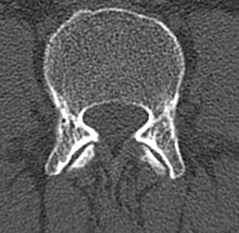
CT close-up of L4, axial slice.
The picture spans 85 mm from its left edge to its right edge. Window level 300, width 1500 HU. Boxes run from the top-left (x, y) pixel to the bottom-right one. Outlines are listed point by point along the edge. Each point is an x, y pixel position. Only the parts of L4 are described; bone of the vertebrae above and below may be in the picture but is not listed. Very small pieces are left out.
Vertebral body of L4: box (43, 6) to (186, 112).
The right pedicle of L4 is at box (56, 108) to (85, 126).
The left pedicle of L4 is at box (147, 103) to (178, 124).
The right superior articular process of L4 is at box (44, 129) to (92, 176).
The left superior articular process of L4 is at box (138, 123) to (186, 179).
Position of the right lamina and pars region of L4: box (54, 124) to (100, 142).
Left lamina and pars region of L4: outline 147,121 175,124 178,128 179,149 169,137 157,128 146,124.
Parts of L4 on this slice: the vertebral body, both pedicles, both superior articular processes and both laminae with the pars regions. Widths on this slice: right pedicle about 10 mm, left pedicle about 10 mm. On this slice the pedicles lie about 22 mm apart.